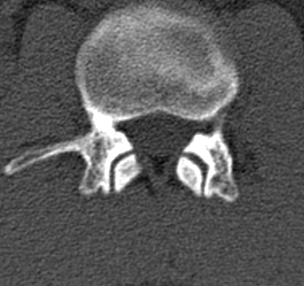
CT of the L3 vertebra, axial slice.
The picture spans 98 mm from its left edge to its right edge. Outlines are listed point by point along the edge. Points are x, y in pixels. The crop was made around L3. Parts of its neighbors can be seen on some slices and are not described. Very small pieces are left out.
Findings: The slice cuts L3 through the vertebral body, the right pedicle, the right transverse process, both superior articular processes and both laminae with the pars regions.
Position of the vertebral body of L3: outline (148, 0) (211, 27) (240, 70) (238, 94) (215, 119) (152, 114) (125, 122) (85, 112) (73, 82) (79, 45) (106, 13).
Position of the right pedicle of L3: outline (87, 113) (124, 119) (118, 127) (122, 134) (82, 137) (90, 126).
Right transverse process of L3: outline (82, 136) (82, 148) (78, 152) (64, 153) (34, 164) (16, 174) (9, 175) (2, 171) (10, 161) (29, 148) (40, 148).
Right superior articular process of L3: outline (110, 140) (132, 143) (134, 149) (114, 161) (108, 193) (84, 197) (77, 188) (87, 164) (88, 149).
Left superior articular process of L3: outline (197, 133) (208, 135) (224, 145) (232, 159) (232, 172) (240, 189) (237, 201) (226, 203) (217, 197) (203, 196) (206, 181) (212, 183) (216, 179) (208, 175) (206, 165) (199, 158) (182, 151) (192, 135).
Right lamina and pars region of L3: outline (123, 133) (127, 135) (131, 143) (121, 140) (111, 140) (99, 145) (93, 145) (88, 150) (85, 166) (85, 162) (77, 152) (82, 147) (82, 137) (87, 135).
Position of the left lamina and pars region of L3: outline (208, 135) (214, 135) (216, 137) (222, 137) (222, 138) (226, 142) (226, 144) (231, 153) (232, 159) (226, 153) (224, 149) (224, 146) (223, 145) (221, 145) (216, 140) (210, 137) (208, 137).